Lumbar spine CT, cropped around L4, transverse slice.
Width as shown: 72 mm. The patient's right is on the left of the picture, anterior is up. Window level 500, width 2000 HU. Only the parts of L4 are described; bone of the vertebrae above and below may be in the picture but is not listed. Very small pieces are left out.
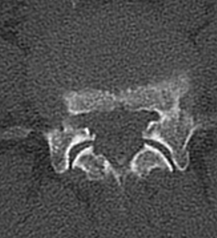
Parts of L4 on this slice: both laminae, both inferior articular processes and the spinous process.